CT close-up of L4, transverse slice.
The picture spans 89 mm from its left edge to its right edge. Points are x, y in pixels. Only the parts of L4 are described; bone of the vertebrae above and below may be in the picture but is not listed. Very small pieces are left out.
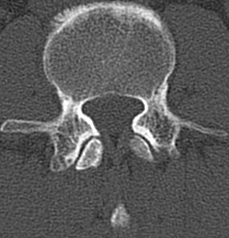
Parts of L4 on this slice: the vertebral body, both pedicles, both transverse processes, both superior articular processes and both laminae with the pars regions. Widths on this slice: right pedicle about 9 mm, left pedicle about 10 mm. On this slice the pedicles lie about 23 mm apart.
Vertebral body of L4: (122, 48).
Right pedicle of L4: (70, 109).
The left pedicle of L4 is at (157, 104).
Right transverse process of L4: (31, 127).
Left transverse process of L4: (183, 124).
The right superior articular process of L4 is at (67, 150).
Left superior articular process of L4: (142, 126).
The right lamina and pars region of L4 is at (59, 126).
Position of the left lamina and pars region of L4: (169, 126).